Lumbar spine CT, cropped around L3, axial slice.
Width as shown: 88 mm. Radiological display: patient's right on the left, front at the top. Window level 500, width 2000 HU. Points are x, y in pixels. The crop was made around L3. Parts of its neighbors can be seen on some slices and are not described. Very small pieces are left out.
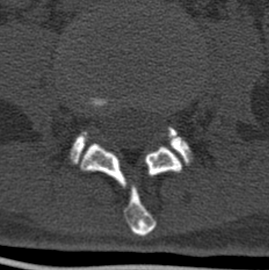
Position of the right lamina of L3: (110, 166).
Left lamina of L3: (154, 166).
Right inferior articular process of L3: (90, 160).
Left inferior articular process of L3: (167, 156).
Spinous process of L3: (137, 215).
Of L3, the slice shows both laminae, both inferior articular processes and the spinous process.